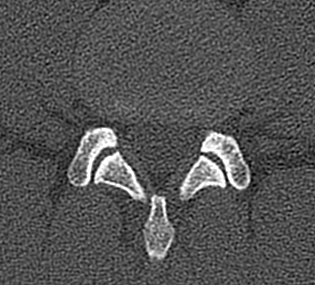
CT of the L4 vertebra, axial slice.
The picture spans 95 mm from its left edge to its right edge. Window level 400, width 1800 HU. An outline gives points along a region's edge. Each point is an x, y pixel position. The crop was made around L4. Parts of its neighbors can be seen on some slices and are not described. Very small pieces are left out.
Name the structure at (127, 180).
The right lamina of L4.
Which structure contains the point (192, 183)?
The left lamina of L4.
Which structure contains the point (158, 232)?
The spinous process of L4.
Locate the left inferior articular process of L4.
Outline (199, 156) (210, 157) (219, 164) (226, 176) (225, 188) (205, 187) (195, 163).